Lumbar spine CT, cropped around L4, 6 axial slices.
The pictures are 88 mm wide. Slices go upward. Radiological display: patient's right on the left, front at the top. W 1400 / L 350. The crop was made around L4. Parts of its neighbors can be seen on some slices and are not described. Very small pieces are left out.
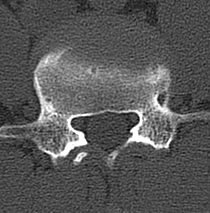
Image 1, axial, parts of L4: the right inferior articular process.
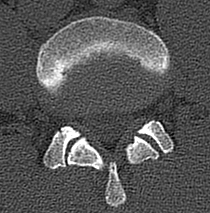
Image 2, axial, parts of L4: the vertebral body, both laminae, both inferior articular processes and the spinous process.
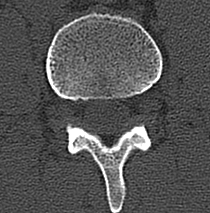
Image 3, axial, parts of L4: the vertebral body, both laminae and the spinous process.
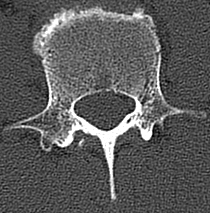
Image 4, axial, parts of L4: the vertebral body, both pedicles, both transverse processes, the right superior articular process, both laminae with the pars regions and the spinous process.
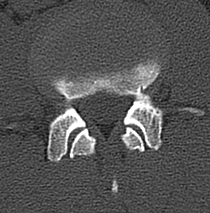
Image 5, axial, parts of L4: the vertebral body, both pedicles, the left transverse process and both superior articular processes.
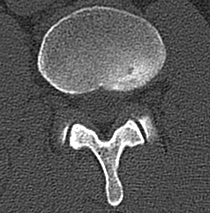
Image 6, axial, parts of L4: both superior articular processes.
Widths on image 4: right pedicle about 12 mm, left pedicle about 12 mm. The interpedicular distance on image 4 is about 25 mm. Midline anteroposterior diameter of the bony canal: about 15 mm. The body is about 48 mm wide and 35 mm deep at mid-height.